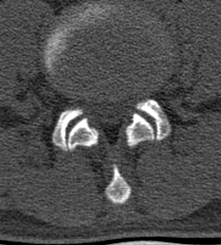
Lumbar spine CT, cropped around L4, transverse slice.
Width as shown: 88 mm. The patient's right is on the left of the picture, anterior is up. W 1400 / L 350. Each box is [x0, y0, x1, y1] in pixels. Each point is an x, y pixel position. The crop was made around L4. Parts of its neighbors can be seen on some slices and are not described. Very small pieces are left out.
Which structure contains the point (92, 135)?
The right lamina of L4.
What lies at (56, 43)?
The vertebral body of L4.
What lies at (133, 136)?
The left lamina of L4.
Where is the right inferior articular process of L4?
Box [68, 118, 88, 151].